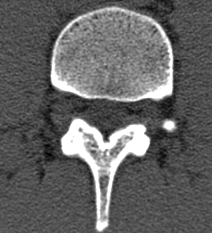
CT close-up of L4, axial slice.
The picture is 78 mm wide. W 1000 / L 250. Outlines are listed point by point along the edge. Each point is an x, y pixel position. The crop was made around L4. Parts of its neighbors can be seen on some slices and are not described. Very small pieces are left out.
Vertebral body of L4: outline 104,5 136,9 162,26 173,42 173,97 118,104 51,87 50,52 60,30 76,15.
Right lamina of L4: outline 75,119 99,129 106,141 105,159 64,157 60,142 68,131 68,126.
Position of the left lamina of L4: outline 138,124 146,125 145,130 150,140 148,150 143,156 131,155 124,160 106,159 106,142 112,132 121,127.
Spinous process of L4: outline 86,158 122,159 116,171 110,194 110,226 103,230 104,232 97,232 94,225 97,223 94,215 96,190 92,171 84,159.
Of L4, the slice shows the vertebral body, both laminae and the spinous process.